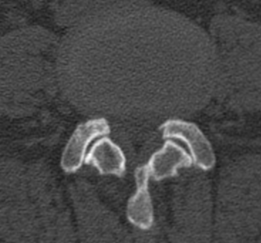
CT close-up of L4, axial slice.
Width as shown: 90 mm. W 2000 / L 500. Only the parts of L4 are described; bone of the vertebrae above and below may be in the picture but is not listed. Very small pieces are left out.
Of L4, the slice shows both laminae, both inferior articular processes and the spinous process.